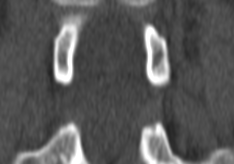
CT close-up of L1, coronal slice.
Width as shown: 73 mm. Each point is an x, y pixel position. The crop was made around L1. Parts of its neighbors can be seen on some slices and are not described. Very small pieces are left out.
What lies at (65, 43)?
The right pedicle of L1.
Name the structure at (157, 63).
The left pedicle of L1.
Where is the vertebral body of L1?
(75, 21).
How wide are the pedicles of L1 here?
Widths on this slice: right pedicle about 8 mm, left pedicle about 8 mm.